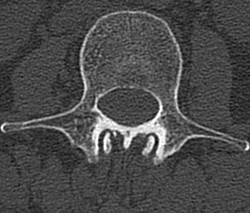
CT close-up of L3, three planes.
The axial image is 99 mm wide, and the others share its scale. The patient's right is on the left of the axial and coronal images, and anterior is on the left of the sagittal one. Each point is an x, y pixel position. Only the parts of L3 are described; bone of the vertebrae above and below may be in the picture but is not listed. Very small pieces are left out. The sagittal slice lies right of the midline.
Image 1, axial, parts of L3: vertebral body of L3 at (127, 48); right pedicle of L3 at (89, 99); left pedicle of L3 at (167, 107); right transverse process of L3 at (54, 122); left transverse process of L3 at (196, 130); right superior articular process of L3 at (89, 139); left superior articular process of L3 at (166, 144); right lamina and pars region of L3 at (74, 123); left lamina and pars region of L3 at (179, 127).
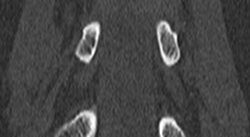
Image 2, coronal, parts of L3: right pedicle of L3 at (86, 48); left pedicle of L3 at (167, 39).
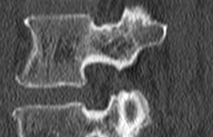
Image 3, sagittal, parts of L3: vertebral body of L3 at (58, 55); right pedicle of L3 at (100, 48); right superior articular process of L3 at (139, 28); right lamina and pars region of L3 at (124, 56).
- Widths on image 1: right pedicle about 7 mm, left pedicle about 8 mm.
- On image 1 the pedicles lie about 23 mm apart.
- The bony canal measures about 15 mm from front to back in the midline.